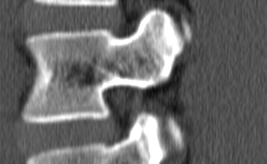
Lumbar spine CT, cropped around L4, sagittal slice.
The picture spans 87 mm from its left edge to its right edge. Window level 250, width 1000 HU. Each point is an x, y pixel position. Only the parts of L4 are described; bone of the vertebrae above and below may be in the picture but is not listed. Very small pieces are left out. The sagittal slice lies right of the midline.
Parts of L4 on this slice: the vertebral body, the right pedicle, the right superior articular process, the right lamina and pars region and the right inferior articular process.
Vertebral body of L4: (71, 65).
Position of the right pedicle of L4: (123, 55).
The right superior articular process of L4 is at (157, 32).
The right lamina and pars region of L4 is at (152, 73).
Right inferior articular process of L4: (173, 126).